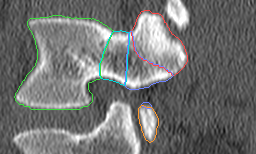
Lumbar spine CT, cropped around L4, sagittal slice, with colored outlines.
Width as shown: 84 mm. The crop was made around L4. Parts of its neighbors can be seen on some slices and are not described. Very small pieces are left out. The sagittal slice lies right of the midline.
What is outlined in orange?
The right inferior articular process of L4.
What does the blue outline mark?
The right lamina and pars region of L4.
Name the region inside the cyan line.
The right pedicle of L4.
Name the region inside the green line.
The vertebral body of L4.
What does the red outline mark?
The right superior articular process of L4.